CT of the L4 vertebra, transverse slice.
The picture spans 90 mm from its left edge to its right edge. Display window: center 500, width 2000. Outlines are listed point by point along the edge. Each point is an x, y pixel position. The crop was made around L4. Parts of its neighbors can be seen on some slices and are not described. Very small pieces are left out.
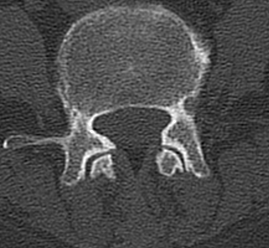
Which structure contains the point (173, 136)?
The left superior articular process of L4.
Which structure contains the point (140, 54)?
The vertebral body of L4.
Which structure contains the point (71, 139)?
The right lamina and pars region of L4.
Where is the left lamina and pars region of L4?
Outline 189,124 196,124 198,127 202,151 188,133 180,126.
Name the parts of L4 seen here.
The vertebral body, both pedicles, the right transverse process, both superior articular processes and both laminae with the pars regions.
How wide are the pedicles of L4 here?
On this slice the right pedicle is about 8 mm wide and the left pedicle about 8 mm.